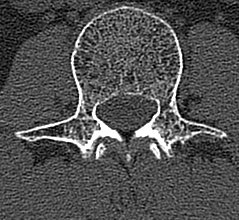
Lumbar spine CT, cropped around L3, three planes.
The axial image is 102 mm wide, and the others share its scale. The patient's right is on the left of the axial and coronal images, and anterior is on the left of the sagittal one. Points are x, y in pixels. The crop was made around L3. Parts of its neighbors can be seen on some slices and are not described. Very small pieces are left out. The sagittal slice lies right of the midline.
Image 1, axial, parts of L3: vertebral body of L3 at (127, 51); right pedicle of L3 at (84, 110); left pedicle of L3 at (167, 108); right transverse process of L3 at (56, 131); left transverse process of L3 at (191, 129); right superior articular process of L3 at (87, 145); left superior articular process of L3 at (162, 141); right lamina and pars region of L3 at (78, 129); left lamina and pars region of L3 at (172, 129).
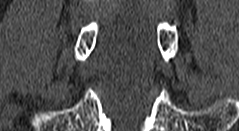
Image 2, coronal, parts of L3: right pedicle of L3 at (86, 40); left pedicle of L3 at (167, 35).
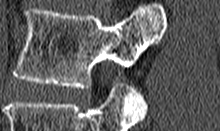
Image 3, sagittal, parts of L3: vertebral body of L3 at (60, 48); right pedicle of L3 at (109, 48); right superior articular process of L3 at (147, 24); right lamina and pars region of L3 at (130, 52).
On image 1 the right pedicle is about 8 mm wide and the left pedicle about 9 mm. The interpedicular distance on image 1 is about 26 mm.